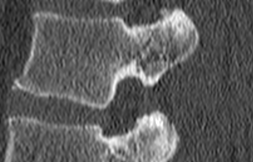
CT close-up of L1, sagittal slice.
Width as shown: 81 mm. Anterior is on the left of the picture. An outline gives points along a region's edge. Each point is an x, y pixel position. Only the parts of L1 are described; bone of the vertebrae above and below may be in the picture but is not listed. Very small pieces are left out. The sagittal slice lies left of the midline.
- Parts of L1 on this slice: the vertebral body, the left pedicle, the left superior articular process and the left lamina and pars region.
The vertebral body of L1 is at outline 37,11 79,19 123,17 130,25 119,62 121,80 107,109 37,99 11,89 27,58 31,15.
Left pedicle of L1: outline 132,24 144,24 140,77 121,79 119,61 127,31.
The left superior articular process of L1 is at outline 164,6 170,9 182,8 192,17 200,34 199,48 182,65 174,65 166,50 153,36 151,24.
Position of the left lamina and pars region of L1: outline 144,24 151,24 154,37 166,49 175,66 152,87 146,87 139,79.